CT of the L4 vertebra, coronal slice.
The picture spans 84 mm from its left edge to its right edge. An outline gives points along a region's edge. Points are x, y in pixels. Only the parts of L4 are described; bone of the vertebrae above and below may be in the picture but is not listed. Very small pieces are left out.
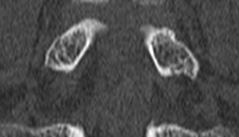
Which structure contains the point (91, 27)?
The vertebral body of L4.
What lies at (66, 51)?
The right pedicle of L4.
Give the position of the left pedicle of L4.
Outline (162, 27) (174, 30) (191, 48) (199, 73) (196, 79) (164, 77) (156, 72) (146, 46) (147, 39).
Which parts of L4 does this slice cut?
The vertebral body and both pedicles.
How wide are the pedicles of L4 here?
On this slice the right pedicle is about 13 mm wide and the left pedicle about 15 mm.